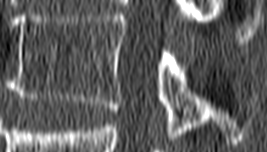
CT of the L3 vertebra, sagittal slice.
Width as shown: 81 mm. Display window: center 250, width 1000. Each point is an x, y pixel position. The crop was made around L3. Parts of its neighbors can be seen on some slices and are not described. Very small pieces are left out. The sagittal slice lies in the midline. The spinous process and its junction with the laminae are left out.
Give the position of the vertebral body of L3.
(62, 59).
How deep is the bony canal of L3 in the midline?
Midline anteroposterior diameter of the bony canal: about 12 mm.